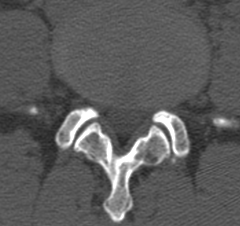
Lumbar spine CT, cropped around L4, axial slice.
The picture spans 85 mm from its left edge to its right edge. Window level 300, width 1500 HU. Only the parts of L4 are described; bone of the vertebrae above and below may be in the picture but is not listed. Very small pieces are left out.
- Parts of L4 on this slice: both laminae, both inferior articular processes and the spinous process.